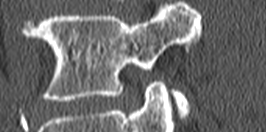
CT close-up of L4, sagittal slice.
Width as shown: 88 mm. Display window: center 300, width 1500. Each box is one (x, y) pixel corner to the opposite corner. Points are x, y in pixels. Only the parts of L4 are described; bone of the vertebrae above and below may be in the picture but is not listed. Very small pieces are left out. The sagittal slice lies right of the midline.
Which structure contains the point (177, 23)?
The right superior articular process of L4.
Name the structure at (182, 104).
The right inferior articular process of L4.
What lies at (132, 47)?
The right pedicle of L4.
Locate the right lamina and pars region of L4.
Box (143, 27) to (170, 70).